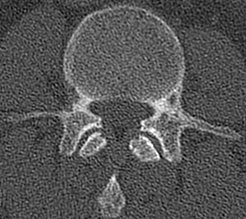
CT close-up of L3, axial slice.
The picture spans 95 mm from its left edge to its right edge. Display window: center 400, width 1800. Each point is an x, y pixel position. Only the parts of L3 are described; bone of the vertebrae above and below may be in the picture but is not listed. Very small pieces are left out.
Vertebral body of L3: (126, 52).
Position of the right pedicle of L3: (77, 102).
The left pedicle of L3 is at (172, 107).
Position of the right transverse process of L3: (26, 116).
The left transverse process of L3 is at (188, 121).
Position of the right superior articular process of L3: (78, 124).
Position of the left superior articular process of L3: (160, 127).
Right lamina and pars region of L3: (65, 113).
Position of the left lamina and pars region of L3: (179, 128).
Of L3, the slice shows the vertebral body, both pedicles, both transverse processes, both superior articular processes and both laminae with the pars regions. Widths on this slice: right pedicle about 8 mm, left pedicle about 11 mm. On this slice the pedicles lie about 25 mm apart.